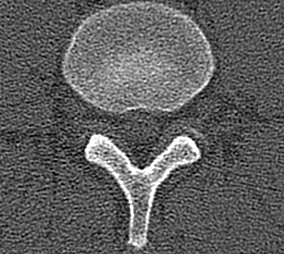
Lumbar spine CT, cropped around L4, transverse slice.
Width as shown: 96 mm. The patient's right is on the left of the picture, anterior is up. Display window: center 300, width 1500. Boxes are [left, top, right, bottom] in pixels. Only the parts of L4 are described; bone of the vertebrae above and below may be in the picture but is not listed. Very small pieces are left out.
- Of L4, the slice shows the vertebral body, both laminae and the spinous process.
Vertebral body of L4: box [61, 0, 216, 114].
Right lamina of L4: box [84, 133, 141, 181].
Left lamina of L4: box [141, 135, 201, 180].
Position of the spinous process of L4: box [117, 179, 166, 251].